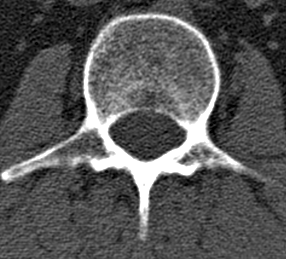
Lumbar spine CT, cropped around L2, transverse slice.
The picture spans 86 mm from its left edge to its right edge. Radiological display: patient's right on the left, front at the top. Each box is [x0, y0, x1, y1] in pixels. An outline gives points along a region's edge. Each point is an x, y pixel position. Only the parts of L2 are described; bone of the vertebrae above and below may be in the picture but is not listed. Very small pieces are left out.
Findings: The slice cuts L2 through the vertebral body, both pedicles, both transverse processes, both laminae with the pars regions and the spinous process. The interpedicular distance on this slice is about 22 mm.
The vertebral body of L2 is at box [81, 12, 222, 124].
Position of the right pedicle of L2: box [65, 110, 117, 143].
Left pedicle of L2: box [178, 120, 216, 146].
Position of the right transverse process of L2: outline 65,140 66,150 60,165 35,170 13,182 4,182 0,178 0,172 6,168.
Left transverse process of L2: outline 225,153 232,155 252,171 273,183 265,182 256,176 249,174 237,174 230,171 227,169 228,160.
Position of the right lamina and pars region of L2: box [60, 140, 145, 183].
Position of the left lamina and pars region of L2: box [145, 144, 228, 183].
Position of the spinous process of L2: box [135, 181, 154, 240].